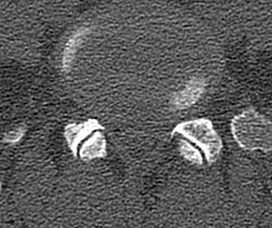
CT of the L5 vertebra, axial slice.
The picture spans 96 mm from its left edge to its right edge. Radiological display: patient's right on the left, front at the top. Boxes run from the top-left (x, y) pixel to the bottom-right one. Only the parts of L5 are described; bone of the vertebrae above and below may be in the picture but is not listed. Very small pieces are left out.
Findings: Parts of L5 on this slice: the vertebral body, the right lamina and both inferior articular processes.
The vertebral body of L5 is at box (61, 30) to (88, 73).
Right lamina of L5: box (97, 133) to (108, 159).
Position of the right inferior articular process of L5: box (80, 131) to (102, 161).
Left inferior articular process of L5: box (176, 139) to (203, 158).